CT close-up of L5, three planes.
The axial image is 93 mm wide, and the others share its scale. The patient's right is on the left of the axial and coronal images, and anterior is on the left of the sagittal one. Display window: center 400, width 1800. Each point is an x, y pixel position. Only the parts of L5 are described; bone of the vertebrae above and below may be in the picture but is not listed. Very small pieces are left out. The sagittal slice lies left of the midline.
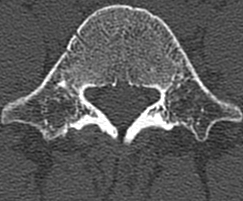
Image 1, axial, parts of L5: vertebral body of L5 at (119, 45); right pedicle of L5 at (61, 87); left pedicle of L5 at (185, 88); right transverse process of L5 at (33, 107); left transverse process of L5 at (209, 109); right lamina and pars region of L5 at (61, 116); left lamina and pars region of L5 at (165, 117).
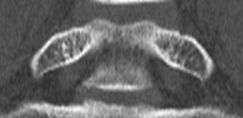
Image 2, coronal, parts of L5: vertebral body of L5 at (145, 35); right pedicle of L5 at (66, 46); left pedicle of L5 at (180, 51); right transverse process of L5 at (37, 67); left transverse process of L5 at (207, 71).
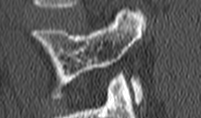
Image 3, sagittal, parts of L5: vertebral body of L5 at (58, 43); left pedicle of L5 at (87, 50); left superior articular process of L5 at (129, 25); left lamina and pars region of L5 at (114, 50); left inferior articular process of L5 at (135, 82).